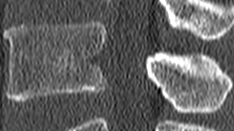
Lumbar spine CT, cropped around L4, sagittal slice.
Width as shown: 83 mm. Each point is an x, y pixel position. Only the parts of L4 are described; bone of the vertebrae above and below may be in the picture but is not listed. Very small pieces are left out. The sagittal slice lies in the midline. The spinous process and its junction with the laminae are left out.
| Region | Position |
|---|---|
| vertebral body of L4 | (44, 59) |
Parts of L4 on this slice: the vertebral body. Midline anteroposterior diameter of the bony canal: about 15 mm.